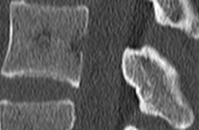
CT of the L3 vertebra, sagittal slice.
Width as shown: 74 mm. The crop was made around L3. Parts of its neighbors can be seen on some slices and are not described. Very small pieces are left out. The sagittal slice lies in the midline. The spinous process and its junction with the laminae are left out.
- Parts of L3 on this slice: the vertebral body.
- Body height: about 29 mm anterior, 27 mm central, 30 mm posterior.
- The bony canal measures about 15 mm from front to back in the midline.